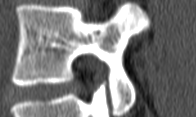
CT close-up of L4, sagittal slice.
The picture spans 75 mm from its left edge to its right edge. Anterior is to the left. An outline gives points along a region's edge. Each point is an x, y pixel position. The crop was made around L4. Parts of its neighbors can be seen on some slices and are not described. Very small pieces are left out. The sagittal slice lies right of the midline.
The slice cuts L4 through the vertebral body, the right pedicle, the right superior articular process, the right lamina and pars region and the right inferior articular process.
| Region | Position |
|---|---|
| vertebral body of L4 | outline 19,5 81,9 83,22 76,40 72,82 34,86 16,86 12,82 |
| right pedicle of L4 | outline 83,20 104,23 101,60 90,55 75,56 76,34 |
| right superior articular process of L4 | outline 127,1 139,4 149,14 152,24 145,33 121,39 114,35 107,20 |
| right lamina and pars region of L4 | outline 107,21 115,35 122,39 129,39 124,54 124,66 132,82 120,79 108,80 108,67 101,60 103,52 103,23 |
| right inferior articular process of L4 | outline 113,79 129,80 136,88 135,104 121,116 111,111 108,80 |